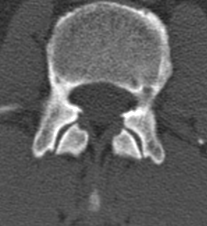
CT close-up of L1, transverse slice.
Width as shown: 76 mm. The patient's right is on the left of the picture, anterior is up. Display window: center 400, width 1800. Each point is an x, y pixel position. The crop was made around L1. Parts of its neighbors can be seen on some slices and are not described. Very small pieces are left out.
Right lamina of L1: (81, 143).
Left lamina of L1: (117, 147).
Position of the right inferior articular process of L1: (68, 138).
The left inferior articular process of L1 is at (129, 142).
The spinous process of L1 is at (95, 200).
Findings: Parts of L1 on this slice: both laminae, both inferior articular processes and the spinous process.